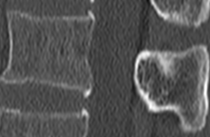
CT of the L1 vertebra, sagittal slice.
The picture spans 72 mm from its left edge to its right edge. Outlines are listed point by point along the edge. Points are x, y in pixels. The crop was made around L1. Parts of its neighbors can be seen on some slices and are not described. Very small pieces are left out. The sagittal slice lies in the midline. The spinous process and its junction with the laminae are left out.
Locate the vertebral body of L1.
Outline 7,11 33,16 82,16 94,11 97,24 90,61 95,88 90,98 46,84 1,84 9,52.
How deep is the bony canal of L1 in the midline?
The bony canal measures about 15 mm from front to back in the midline.